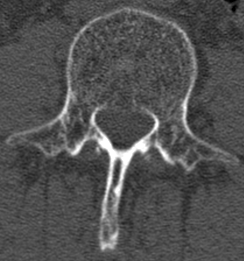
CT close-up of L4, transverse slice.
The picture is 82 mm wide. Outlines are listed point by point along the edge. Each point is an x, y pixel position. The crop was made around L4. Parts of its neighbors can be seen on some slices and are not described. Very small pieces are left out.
Of L4, the slice shows the vertebral body, both pedicles, both transverse processes, both laminae with the pars regions and the spinous process. Widths on this slice: right pedicle about 12 mm, left pedicle about 12 mm. On this slice the pedicles lie about 19 mm apart.
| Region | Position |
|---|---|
| vertebral body of L4 | outline 119,5 168,14 189,28 202,70 188,104 127,115 64,92 72,33 94,13 |
| right pedicle of L4 | outline 65,91 81,100 104,107 96,117 101,130 46,122 54,118 59,112 63,105 |
| left pedicle of L4 | outline 188,102 189,125 202,140 167,135 147,135 154,122 154,119 148,113 163,111 |
| right transverse process of L4 | outline 37,126 48,128 50,135 43,145 11,147 6,142 10,134 |
| left transverse process of L4 | outline 197,139 237,156 240,164 227,167 225,162 200,159 192,152 |
| right lamina and pars region of L4 | outline 45,122 103,130 114,146 121,148 119,162 107,164 107,154 94,142 89,142 76,156 45,157 34,146 49,139 48,129 39,127 |
| left lamina and pars region of L4 | outline 146,134 199,139 193,146 193,151 202,159 197,171 187,174 178,165 173,167 164,163 155,149 145,155 137,155 129,169 119,162 121,148 129,146 |
| spinous process of L4 | outline 114,162 122,162 129,171 120,197 121,215 118,240 120,245 115,249 117,250 110,258 111,256 107,253 114,252 110,250 99,252 96,244 100,240 96,238 102,195 105,190 107,164 |